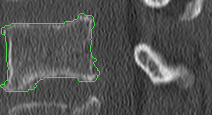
CT of the L4 vertebra, sagittal slice, with regions outlined in color.
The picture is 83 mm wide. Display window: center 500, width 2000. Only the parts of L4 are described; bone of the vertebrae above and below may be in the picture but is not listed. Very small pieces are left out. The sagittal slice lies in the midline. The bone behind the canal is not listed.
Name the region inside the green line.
The vertebral body of L4.